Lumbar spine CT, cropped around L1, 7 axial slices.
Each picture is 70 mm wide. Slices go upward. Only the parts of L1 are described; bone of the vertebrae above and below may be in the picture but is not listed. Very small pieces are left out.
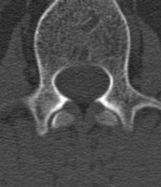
Image 1, axial, parts of L1: both inferior articular processes.
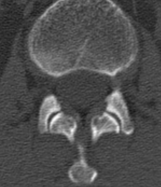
Image 2, axial, parts of L1: both laminae, both inferior articular processes and the spinous process.
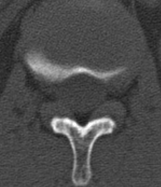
Image 3, axial, parts of L1: the vertebral body, both laminae and the spinous process.
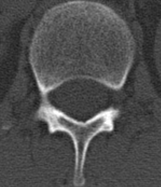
Image 4, axial, parts of L1: the vertebral body, the right pedicle, the right transverse process, the right lamina and pars region, the left lamina and the spinous process.
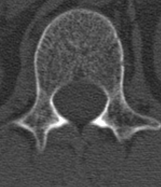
Image 5, axial, parts of L1: the vertebral body, both pedicles, both transverse processes, both superior articular processes and both laminae with the pars regions.
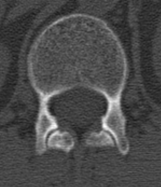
Image 6, axial, parts of L1: the vertebral body, both pedicles and both superior articular processes.
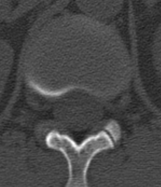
Image 7, axial, parts of L1: the vertebral body and the left superior articular process.
Summary: Widths on image 5: right pedicle about 7 mm, left pedicle about 8 mm. On image 5 the pedicles lie about 22 mm apart. The vertebral body measures about 40 mm across at its waist and 30 mm from front to back.